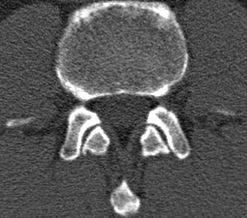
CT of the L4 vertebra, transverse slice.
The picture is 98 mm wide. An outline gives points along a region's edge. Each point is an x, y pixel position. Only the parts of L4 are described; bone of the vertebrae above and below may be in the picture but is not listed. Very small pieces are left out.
Parts of L4 on this slice: the vertebral body, the right pedicle, both transverse processes and both superior articular processes.
The vertebral body of L4 is at outline (105, 0) (160, 0) (176, 12) (190, 64) (169, 92) (98, 98) (59, 84) (55, 47) (68, 15).
The right pedicle of L4 is at outline (66, 89) (97, 95) (98, 98) (88, 102) (84, 108) (76, 109) (79, 103) (78, 100).
Right transverse process of L4: outline (27, 117) (34, 117) (34, 120) (18, 127) (8, 128) (5, 126) (10, 119).
Position of the left transverse process of L4: outline (217, 109) (228, 109) (233, 111) (235, 116) (226, 116) (217, 112).
The right superior articular process of L4 is at outline (87, 109) (97, 112) (101, 124) (93, 126) (86, 132) (81, 145) (81, 156) (72, 162) (65, 162) (60, 159) (59, 150) (66, 135) (68, 118) (73, 112).
Position of the left superior articular process of L4: outline (156, 107) (167, 108) (175, 113) (191, 146) (191, 154) (187, 159) (176, 158) (163, 132) (157, 126) (146, 123) (147, 113).